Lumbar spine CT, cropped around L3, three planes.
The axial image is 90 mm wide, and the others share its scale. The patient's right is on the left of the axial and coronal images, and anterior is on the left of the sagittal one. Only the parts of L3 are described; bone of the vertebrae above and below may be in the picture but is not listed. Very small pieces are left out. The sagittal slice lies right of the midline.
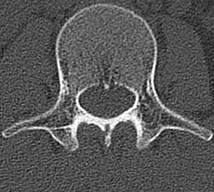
Image 1, axial, parts of L3: the vertebral body, both pedicles, both transverse processes, both superior articular processes, both laminae with the pars regions and the spinous process.
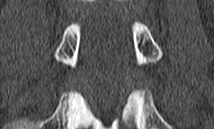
Image 2, coronal, parts of L3: both pedicles.
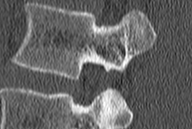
Image 3, sagittal, parts of L3: the vertebral body, the right pedicle, the right superior articular process and the right lamina and pars region.
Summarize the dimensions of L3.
Summary: On image 1 the right pedicle is about 10 mm wide and the left pedicle about 9 mm. The interpedicular distance on image 1 is about 22 mm. Midline anteroposterior diameter of the bony canal: about 12 mm.